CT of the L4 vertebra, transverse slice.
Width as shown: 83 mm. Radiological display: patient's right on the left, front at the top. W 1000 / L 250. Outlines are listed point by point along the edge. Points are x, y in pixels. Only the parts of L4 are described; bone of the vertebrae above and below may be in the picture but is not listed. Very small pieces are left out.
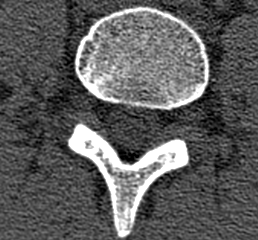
Vertebral body of L4: outline 132,5 167,9 201,35 210,83 198,99 178,111 151,111 109,105 82,85 73,71 80,39 104,15.
Right lamina of L4: outline 76,125 87,125 93,131 103,135 117,152 129,161 126,184 111,184 109,189 99,168 90,160 76,154 68,146 68,139.
Left lamina of L4: outline 175,137 186,142 191,159 188,165 169,172 146,192 134,184 126,184 129,161.
Position of the spinous process of L4: outline 117,183 135,184 138,188 145,190 137,209 134,230 131,235 122,238 114,230 113,210 109,196 110,184.
Findings: Of L4, the slice shows the vertebral body, both laminae and the spinous process.